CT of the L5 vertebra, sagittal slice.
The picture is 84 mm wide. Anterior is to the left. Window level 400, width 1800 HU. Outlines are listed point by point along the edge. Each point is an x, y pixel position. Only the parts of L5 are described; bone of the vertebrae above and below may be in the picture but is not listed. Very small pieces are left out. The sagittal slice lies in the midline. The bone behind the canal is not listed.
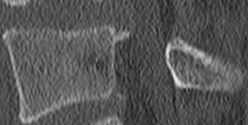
Findings: The slice cuts L5 through the vertebral body.
The vertebral body of L5 is at outline 93,25 117,29 113,48 116,100 78,100 73,109 21,123 18,88 0,40 2,33 8,28.